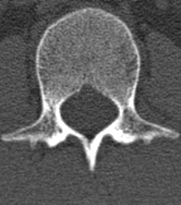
CT close-up of L2, axial slice.
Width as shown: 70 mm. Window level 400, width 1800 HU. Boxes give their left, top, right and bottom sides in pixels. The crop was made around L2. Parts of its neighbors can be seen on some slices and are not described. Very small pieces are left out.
The slice cuts L2 through the vertebral body, both pedicles, both transverse processes, both laminae with the pars regions and the spinous process. Widths on this slice: right pedicle about 8 mm, left pedicle about 7 mm. The interpedicular distance on this slice is about 21 mm.
The vertebral body of L2 is at box left=35, top=7, right=141, bottom=105.
Right pedicle of L2: box left=36, top=102, right=63, bottom=121.
Left pedicle of L2: box left=113, top=100, right=143, bottom=120.
The right transverse process of L2 is at box left=1, top=126, right=29, bottom=143.
Left transverse process of L2: box left=149, top=122, right=179, bottom=139.
Position of the right lamina and pars region of L2: box left=27, top=121, right=92, bottom=148.
The left lamina and pars region of L2 is at box left=92, top=118, right=153, bottom=146.
Spinous process of L2: box left=82, top=145, right=100, bottom=172.